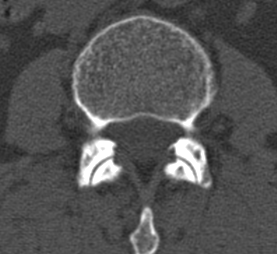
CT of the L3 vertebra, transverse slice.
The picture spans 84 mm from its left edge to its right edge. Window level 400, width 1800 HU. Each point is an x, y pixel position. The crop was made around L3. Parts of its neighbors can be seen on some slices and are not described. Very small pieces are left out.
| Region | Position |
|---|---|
| vertebral body of L3 | (142, 66) |
| right pedicle of L3 | (94, 125) |
| left pedicle of L3 | (188, 125) |
| right superior articular process of L3 | (95, 153) |
| left superior articular process of L3 | (192, 153) |
Of L3, the slice shows the vertebral body, both pedicles and both superior articular processes.